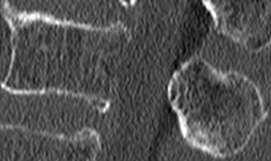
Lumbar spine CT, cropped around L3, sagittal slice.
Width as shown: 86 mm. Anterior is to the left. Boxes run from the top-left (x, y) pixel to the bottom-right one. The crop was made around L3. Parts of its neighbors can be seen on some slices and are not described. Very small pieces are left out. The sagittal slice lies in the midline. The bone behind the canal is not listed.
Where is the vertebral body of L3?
Box (0, 2) to (134, 113).
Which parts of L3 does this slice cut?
The vertebral body.
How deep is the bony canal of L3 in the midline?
Midline anteroposterior diameter of the bony canal: about 16 mm.